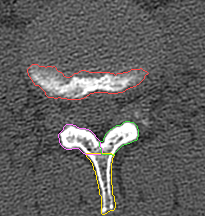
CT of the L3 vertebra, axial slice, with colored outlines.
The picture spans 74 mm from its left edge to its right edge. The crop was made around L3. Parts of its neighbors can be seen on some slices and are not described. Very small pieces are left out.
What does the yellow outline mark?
The spinous process of L3.
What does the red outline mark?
The vertebral body of L3.
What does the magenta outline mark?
The right lamina of L3.
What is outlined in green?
The left lamina of L3.